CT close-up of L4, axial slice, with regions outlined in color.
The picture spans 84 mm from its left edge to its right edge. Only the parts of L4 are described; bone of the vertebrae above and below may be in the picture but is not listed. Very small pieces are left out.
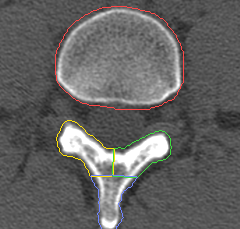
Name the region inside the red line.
The vertebral body of L4.
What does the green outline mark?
The left lamina of L4.
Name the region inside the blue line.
The spinous process of L4.
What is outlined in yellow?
The right lamina of L4.